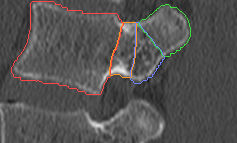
CT of the L1 vertebra, sagittal slice, with regions outlined in color.
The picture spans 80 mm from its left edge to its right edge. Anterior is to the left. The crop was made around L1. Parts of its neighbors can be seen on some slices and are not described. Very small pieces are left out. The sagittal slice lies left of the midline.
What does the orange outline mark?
The left pedicle of L1.
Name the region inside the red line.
The vertebral body of L1.
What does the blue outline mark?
The left lamina and pars region of L1.
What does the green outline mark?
The left superior articular process of L1.